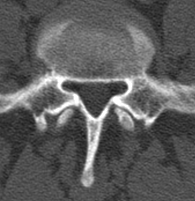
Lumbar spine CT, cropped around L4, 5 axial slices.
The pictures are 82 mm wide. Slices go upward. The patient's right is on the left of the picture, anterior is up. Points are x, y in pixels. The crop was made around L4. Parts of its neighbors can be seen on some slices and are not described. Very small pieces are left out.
Image 1, axial, parts of L4: right inferior articular process of L4 at (64, 116); left inferior articular process of L4 at (125, 120).
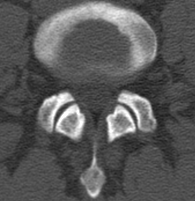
Image 2, axial, parts of L4: vertebral body of L4 at (141, 38); right lamina of L4 at (75, 131); left lamina of L4 at (115, 129); right inferior articular process of L4 at (66, 117); left inferior articular process of L4 at (125, 115); spinous process of L4 at (93, 178).
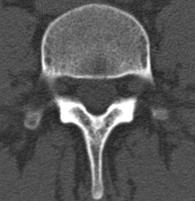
Image 3, axial, parts of L4: vertebral body of L4 at (96, 41); right pedicle of L4 at (46, 78); left pedicle of L4 at (147, 77); right lamina and pars region of L4 at (74, 112); left lamina and pars region of L4 at (122, 111); spinous process of L4 at (95, 148).
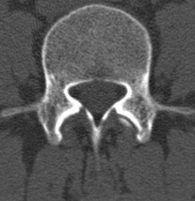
Image 4, axial, parts of L4: vertebral body of L4 at (93, 42); right pedicle of L4 at (55, 88); left pedicle of L4 at (138, 88); right transverse process of L4 at (34, 107); left transverse process of L4 at (157, 106); right superior articular process of L4 at (54, 120); left superior articular process of L4 at (142, 121); right lamina and pars region of L4 at (73, 105); left lamina and pars region of L4 at (121, 111); spinous process of L4 at (96, 134).
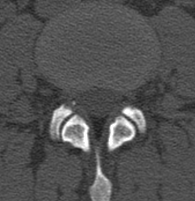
Image 5, axial, parts of L4: right superior articular process of L4 at (59, 114); left superior articular process of L4 at (131, 112).
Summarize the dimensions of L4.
Summary: Widths on image 4: right pedicle about 11 mm, left pedicle about 10 mm. The interpedicular distance on image 4 is about 23 mm. Midline anteroposterior diameter of the bony canal: about 15 mm. The vertebral body measures about 46 mm across at its waist and 30 mm from front to back.